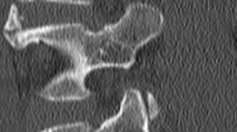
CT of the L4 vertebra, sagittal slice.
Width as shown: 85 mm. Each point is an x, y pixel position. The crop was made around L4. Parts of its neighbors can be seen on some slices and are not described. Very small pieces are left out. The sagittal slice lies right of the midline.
The slice cuts L4 through the vertebral body, the right pedicle, the right superior articular process, the right lamina and pars region and the right inferior articular process.
Position of the vertebral body of L4: (76, 40).
Position of the right pedicle of L4: (107, 48).
Right superior articular process of L4: (140, 15).
Position of the right lamina and pars region of L4: (130, 40).
Position of the right inferior articular process of L4: (153, 109).